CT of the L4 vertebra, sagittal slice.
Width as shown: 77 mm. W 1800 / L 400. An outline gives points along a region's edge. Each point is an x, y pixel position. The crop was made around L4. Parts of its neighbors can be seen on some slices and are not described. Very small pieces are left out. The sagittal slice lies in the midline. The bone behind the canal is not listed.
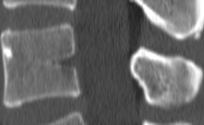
Parts of L4 on this slice: the vertebral body. Midline anteroposterior diameter of the bony canal: about 20 mm.
{"vertebral body of L4": "outline 62,22 71,22 77,31 75,60 82,97 48,98 19,109 4,109 0,30 41,30"}